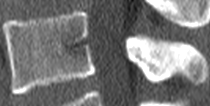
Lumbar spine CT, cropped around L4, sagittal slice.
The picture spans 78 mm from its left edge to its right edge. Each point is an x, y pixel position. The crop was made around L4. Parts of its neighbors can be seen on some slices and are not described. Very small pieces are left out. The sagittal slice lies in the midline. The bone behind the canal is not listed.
- The slice cuts L4 through the vertebral body.
- Body height: about 29 mm anterior, 25 mm central, 27 mm posterior.
- The bony canal measures about 12 mm from front to back in the midline.
Position of the vertebral body of L4: (36, 58).